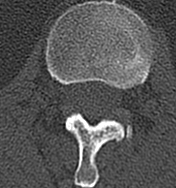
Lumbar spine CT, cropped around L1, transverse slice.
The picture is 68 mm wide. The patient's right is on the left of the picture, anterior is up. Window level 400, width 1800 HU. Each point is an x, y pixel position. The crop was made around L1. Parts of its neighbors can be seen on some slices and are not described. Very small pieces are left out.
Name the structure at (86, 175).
The spinous process of L1.
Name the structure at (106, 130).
The left lamina of L1.
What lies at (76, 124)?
The right lamina of L1.
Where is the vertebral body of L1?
(103, 41).